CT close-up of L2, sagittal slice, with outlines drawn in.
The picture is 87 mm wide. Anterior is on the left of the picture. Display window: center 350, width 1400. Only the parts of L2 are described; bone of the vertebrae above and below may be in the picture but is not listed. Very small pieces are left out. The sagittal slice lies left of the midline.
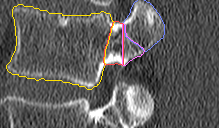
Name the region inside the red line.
The left pedicle of L2.
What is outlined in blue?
The left superior articular process of L2.
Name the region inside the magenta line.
The left lamina and pars region of L2.
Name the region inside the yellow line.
The vertebral body of L2.